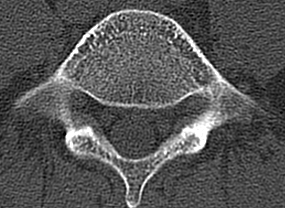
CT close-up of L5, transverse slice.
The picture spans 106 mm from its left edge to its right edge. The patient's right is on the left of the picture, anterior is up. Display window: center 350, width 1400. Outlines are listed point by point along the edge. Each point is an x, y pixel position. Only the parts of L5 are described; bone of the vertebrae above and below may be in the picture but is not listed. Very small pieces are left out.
Parts of L5 on this slice: the vertebral body, both pedicles, both transverse processes, both laminae with the pars regions and the spinous process.
The vertebral body of L5 is at outline (126, 7) (160, 12) (186, 28) (218, 71) (201, 92) (164, 108) (126, 109) (92, 98) (59, 68) (92, 24).
The right pedicle of L5 is at outline (62, 68) (78, 88) (67, 110) (45, 110) (38, 86).
Position of the left pedicle of L5: outline (216, 68) (236, 87) (236, 91) (229, 92) (227, 110) (209, 109) (207, 98) (199, 93) (217, 72).
Right transverse process of L5: outline (38, 87) (42, 91) (45, 110) (29, 114) (15, 110) (13, 103) (26, 91).
Left transverse process of L5: outline (229, 91) (241, 91) (251, 96) (264, 106) (264, 111) (248, 120) (230, 115) (227, 110).
The right lamina and pars region of L5 is at outline (70, 125) (92, 125) (109, 136) (125, 155) (136, 157) (136, 175) (116, 175) (94, 160) (70, 155) (63, 135).
Left lamina and pars region of L5: outline (208, 109) (228, 110) (232, 120) (214, 131) (199, 154) (172, 160) (151, 179) (136, 176) (136, 157) (152, 152) (161, 140).
The spinous process of L5 is at outline (120, 174) (150, 177) (143, 189) (142, 201) (136, 207) (127, 207) (126, 197) (123, 193) (127, 190).